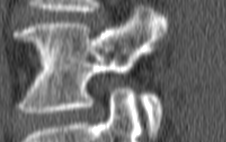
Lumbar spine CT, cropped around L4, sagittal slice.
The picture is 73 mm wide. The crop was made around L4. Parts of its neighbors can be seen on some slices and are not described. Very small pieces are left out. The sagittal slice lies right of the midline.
- The slice cuts L4 through the vertebral body, the right pedicle, the right superior articular process, the right lamina and pars region and the right inferior articular process.